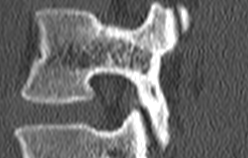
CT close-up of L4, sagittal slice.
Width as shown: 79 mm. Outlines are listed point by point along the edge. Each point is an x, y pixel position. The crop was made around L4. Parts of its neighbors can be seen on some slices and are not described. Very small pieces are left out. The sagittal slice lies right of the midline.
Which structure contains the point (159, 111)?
The right inferior articular process of L4.
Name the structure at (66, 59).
The vertebral body of L4.
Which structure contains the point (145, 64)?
The right lamina and pars region of L4.
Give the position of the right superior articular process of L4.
Outline 149,2 161,2 166,8 172,8 177,17 179,44 163,56 151,46 140,45 137,29 150,8.
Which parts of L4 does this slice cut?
The vertebral body, the right pedicle, the right superior articular process, the right lamina and pars region and the right inferior articular process.